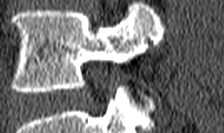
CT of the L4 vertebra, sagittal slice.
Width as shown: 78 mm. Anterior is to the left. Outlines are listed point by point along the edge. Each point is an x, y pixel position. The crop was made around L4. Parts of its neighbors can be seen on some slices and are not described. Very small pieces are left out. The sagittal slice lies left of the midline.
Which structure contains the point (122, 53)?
The left lamina and pars region of L4.
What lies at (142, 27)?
The left superior articular process of L4.
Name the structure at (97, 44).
The left pedicle of L4.
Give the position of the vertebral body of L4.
Outline 27,11 76,11 88,18 82,88 28,94 12,87 20,33 11,20.
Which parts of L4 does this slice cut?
The vertebral body, the left pedicle, the left superior articular process and the left lamina and pars region.